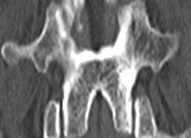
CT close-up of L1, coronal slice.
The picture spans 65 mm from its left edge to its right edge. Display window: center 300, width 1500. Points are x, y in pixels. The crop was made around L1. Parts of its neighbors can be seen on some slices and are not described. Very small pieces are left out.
Findings: Parts of L1 on this slice: both transverse processes, both superior articular processes, both laminae with the pars regions and both inferior articular processes.
The right transverse process of L1 is at (12, 52).
Position of the left transverse process of L1: (168, 43).
Right superior articular process of L1: (55, 27).
Position of the left superior articular process of L1: (134, 24).
Position of the right lamina and pars region of L1: (79, 88).
Position of the left lamina and pars region of L1: (118, 65).
Right inferior articular process of L1: (72, 127).
The left inferior articular process of L1 is at (125, 123).